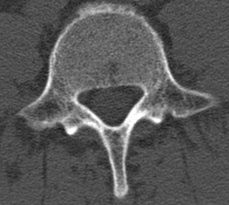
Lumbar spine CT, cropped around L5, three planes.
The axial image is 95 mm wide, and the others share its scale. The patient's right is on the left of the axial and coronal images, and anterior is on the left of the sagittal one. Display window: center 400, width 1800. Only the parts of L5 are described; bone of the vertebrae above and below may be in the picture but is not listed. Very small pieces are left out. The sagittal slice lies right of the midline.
Image 1, axial, parts of L5: the vertebral body, both pedicles, both transverse processes, both laminae with the pars regions and the spinous process.
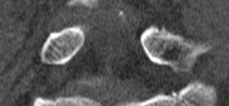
Image 2, coronal, parts of L5: the vertebral body, both pedicles and the left transverse process.
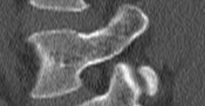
Image 3, sagittal, parts of L5: the vertebral body, the right pedicle, the right superior articular process, the right lamina and pars region and the right inferior articular process.
Midline anteroposterior diameter of the bony canal: about 16 mm.